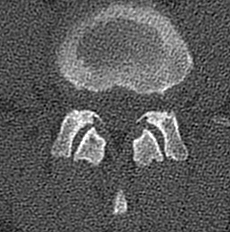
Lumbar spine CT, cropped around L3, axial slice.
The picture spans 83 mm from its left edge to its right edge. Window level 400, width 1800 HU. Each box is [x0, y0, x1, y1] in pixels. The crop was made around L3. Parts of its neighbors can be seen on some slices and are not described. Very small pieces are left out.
{"right lamina of L3": "box [82, 132, 107, 167]", "left lamina of L3": "box [131, 134, 155, 168]", "right inferior articular process of L3": "box [73, 126, 97, 162]", "left inferior articular process of L3": "box [141, 128, 164, 162]", "spinous process of L3": "box [112, 188, 128, 216]"}
Parts of L3 on this slice: both laminae, both inferior articular processes and the spinous process.